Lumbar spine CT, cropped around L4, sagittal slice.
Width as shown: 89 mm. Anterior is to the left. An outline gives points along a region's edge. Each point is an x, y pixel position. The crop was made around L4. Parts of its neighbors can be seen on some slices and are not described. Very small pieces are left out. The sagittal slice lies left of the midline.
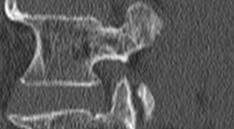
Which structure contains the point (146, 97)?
The left inferior articular process of L4.
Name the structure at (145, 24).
The left superior articular process of L4.
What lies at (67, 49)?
The vertebral body of L4.
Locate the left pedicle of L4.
Outline 122,23 124,26 124,63 119,63 118,60 117,62 102,60 99,41 101,33 107,25 117,27.
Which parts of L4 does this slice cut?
The vertebral body, the left pedicle, the left superior articular process, the left lamina and pars region and the left inferior articular process.